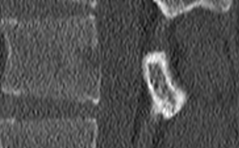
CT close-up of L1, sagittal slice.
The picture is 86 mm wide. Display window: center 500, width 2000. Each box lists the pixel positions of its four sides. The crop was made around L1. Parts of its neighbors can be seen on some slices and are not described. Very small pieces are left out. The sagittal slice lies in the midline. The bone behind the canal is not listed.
Parts of L1 on this slice: the vertebral body.
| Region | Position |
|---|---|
| vertebral body of L1 | box left=0, top=2, right=103, bottom=105 |